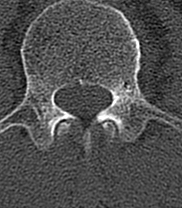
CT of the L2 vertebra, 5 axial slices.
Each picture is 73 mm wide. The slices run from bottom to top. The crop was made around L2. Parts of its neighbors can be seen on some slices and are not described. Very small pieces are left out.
Image 1, axial, parts of L2: both inferior articular processes.
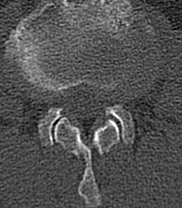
Image 2, axial, parts of L2: both laminae, both inferior articular processes and the spinous process.
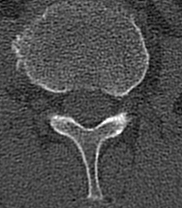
Image 3, axial, parts of L2: the vertebral body, both laminae and the spinous process.
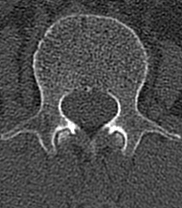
Image 4, axial, parts of L2: the vertebral body, both pedicles, both transverse processes, both superior articular processes and both laminae with the pars regions.
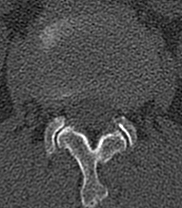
Image 5, axial, parts of L2: the vertebral body and both superior articular processes.
Summary: Width of the right pedicle on image 4: about 9 mm. Midline anteroposterior diameter of the bony canal: about 15 mm. The vertebral body measures about 47 mm across at its waist and 32 mm from front to back.